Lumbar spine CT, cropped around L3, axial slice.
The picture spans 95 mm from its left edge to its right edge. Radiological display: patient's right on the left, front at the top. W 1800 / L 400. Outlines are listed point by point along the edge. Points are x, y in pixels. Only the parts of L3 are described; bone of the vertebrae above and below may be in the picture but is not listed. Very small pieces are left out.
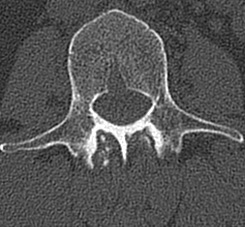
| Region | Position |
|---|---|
| vertebral body of L3 | outline 110,7 138,15 160,33 169,54 170,84 145,96 118,91 99,97 69,90 69,37 |
| right pedicle of L3 | outline 71,89 88,95 100,96 93,105 98,116 63,123 70,104 |
| left pedicle of L3 | outline 166,84 170,85 172,95 182,109 180,115 148,111 151,105 151,100 145,94 |
| right transverse process of L3 | outline 62,121 64,123 63,138 59,145 42,150 14,153 5,153 0,150 1,144 31,139 |
| left transverse process of L3 | outline 182,110 204,119 238,129 244,135 244,142 238,144 220,135 206,132 186,134 180,123 |
| right superior articular process of L3 | outline 87,146 97,148 93,157 93,169 88,169 82,161 81,151 |
| left superior articular process of L3 | outline 155,137 164,137 173,143 174,152 170,152 164,160 157,157 154,146 |
| right lamina and pars region of L3 | outline 99,115 111,122 123,124 123,151 112,136 102,132 97,139 97,148 88,146 79,157 73,157 60,145 64,122 |
| left lamina and pars region of L3 | outline 148,111 180,115 180,122 186,134 179,154 174,152 170,140 163,137 153,139 146,130 137,132 128,141 127,153 123,151 123,124 139,119 |
The slice cuts L3 through the vertebral body, both pedicles, both transverse processes, both superior articular processes and both laminae with the pars regions. Widths on this slice: right pedicle about 9 mm, left pedicle about 8 mm. On this slice the pedicles lie about 22 mm apart.